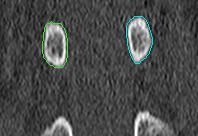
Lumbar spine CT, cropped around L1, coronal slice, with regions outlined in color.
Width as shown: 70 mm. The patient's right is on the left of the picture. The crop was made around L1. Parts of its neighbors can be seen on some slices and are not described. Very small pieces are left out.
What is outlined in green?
The right pedicle of L1.
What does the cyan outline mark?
The left pedicle of L1.